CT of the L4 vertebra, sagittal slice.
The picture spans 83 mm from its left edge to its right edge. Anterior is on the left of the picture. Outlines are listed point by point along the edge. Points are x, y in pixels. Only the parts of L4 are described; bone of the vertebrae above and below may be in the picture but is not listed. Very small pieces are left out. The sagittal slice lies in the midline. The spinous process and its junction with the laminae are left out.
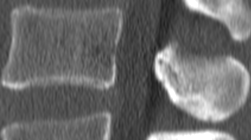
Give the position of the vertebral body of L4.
Outline (25, 5) (122, 6) (125, 24) (117, 49) (114, 88) (1, 88) (9, 48) (9, 13) (14, 6).
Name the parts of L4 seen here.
The vertebral body.
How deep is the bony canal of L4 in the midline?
Midline anteroposterior diameter of the bony canal: about 12 mm.